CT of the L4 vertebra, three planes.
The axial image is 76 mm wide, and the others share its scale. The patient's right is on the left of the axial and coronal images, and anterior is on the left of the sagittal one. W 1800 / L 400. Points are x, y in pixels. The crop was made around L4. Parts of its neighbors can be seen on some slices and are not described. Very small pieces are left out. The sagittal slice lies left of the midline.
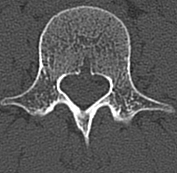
Image 1, axial, parts of L4: vertebral body of L4 at (86, 36); right pedicle of L4 at (44, 82); left pedicle of L4 at (120, 86); right transverse process of L4 at (19, 100); left transverse process of L4 at (146, 102); right superior articular process of L4 at (38, 113); left superior articular process of L4 at (120, 116); right lamina and pars region of L4 at (47, 101); left lamina and pars region of L4 at (130, 104); spinous process of L4 at (85, 126).
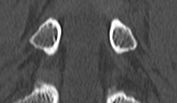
Image 2, coronal, parts of L4: right pedicle of L4 at (47, 37); left pedicle of L4 at (122, 40).
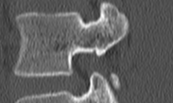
Image 3, sagittal, parts of L4: vertebral body of L4 at (48, 39); left pedicle of L4 at (86, 43); left superior articular process of L4 at (113, 23); left lamina and pars region of L4 at (103, 43); left inferior articular process of L4 at (114, 78).
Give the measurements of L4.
Summary: On image 1 the right pedicle is about 11 mm wide and the left pedicle about 11 mm. The interpedicular distance on image 1 is about 21 mm.